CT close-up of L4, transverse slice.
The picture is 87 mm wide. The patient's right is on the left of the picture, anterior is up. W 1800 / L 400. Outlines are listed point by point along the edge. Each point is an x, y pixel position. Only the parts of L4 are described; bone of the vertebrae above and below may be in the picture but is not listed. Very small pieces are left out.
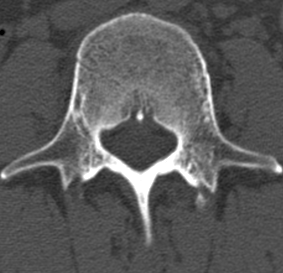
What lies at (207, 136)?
The left pedicle of L4.
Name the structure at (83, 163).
The right lamina and pars region of L4.
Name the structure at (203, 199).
The left superior articular process of L4.
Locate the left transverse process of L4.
Outline 231,143 275,156 282,165 282,174 270,175 250,168 225,168 223,153.
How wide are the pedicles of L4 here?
On this slice the right pedicle is about 13 mm wide and the left pedicle about 14 mm.